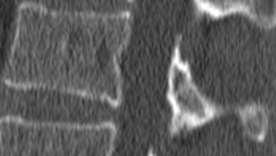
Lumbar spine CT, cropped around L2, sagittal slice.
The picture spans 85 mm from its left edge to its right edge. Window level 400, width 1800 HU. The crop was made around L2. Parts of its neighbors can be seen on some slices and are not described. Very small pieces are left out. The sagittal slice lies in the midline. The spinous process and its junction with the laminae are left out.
Findings: The slice cuts L2 through the vertebral body. Body height: about 28 mm anterior, 25 mm central, 30 mm posterior.